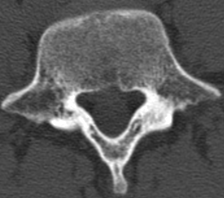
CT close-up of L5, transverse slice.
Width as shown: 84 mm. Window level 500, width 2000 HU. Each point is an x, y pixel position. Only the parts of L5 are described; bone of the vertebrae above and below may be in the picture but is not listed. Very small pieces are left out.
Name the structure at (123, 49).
The vertebral body of L5.
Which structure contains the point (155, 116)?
The left lamina and pars region of L5.
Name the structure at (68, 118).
The right lamina and pars region of L5.
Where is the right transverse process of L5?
(18, 101).